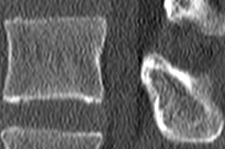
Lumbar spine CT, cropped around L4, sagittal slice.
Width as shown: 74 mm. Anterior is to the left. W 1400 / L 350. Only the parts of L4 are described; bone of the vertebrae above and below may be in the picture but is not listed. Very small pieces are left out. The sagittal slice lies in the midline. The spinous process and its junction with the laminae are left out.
Parts of L4 on this slice: the vertebral body.